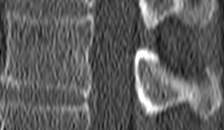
Lumbar spine CT, cropped around L1, sagittal slice.
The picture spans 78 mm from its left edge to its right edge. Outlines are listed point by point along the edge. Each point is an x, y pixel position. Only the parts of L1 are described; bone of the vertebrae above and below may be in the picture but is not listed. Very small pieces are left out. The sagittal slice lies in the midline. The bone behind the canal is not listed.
Of L1, the slice shows the vertebral body. The bony canal measures about 15 mm from front to back in the midline.
Position of the vertebral body of L1: outline (86, 2) (95, 4) (90, 52) (93, 90) (87, 102) (65, 89) (2, 85) (7, 11) (52, 17) (77, 15) (87, 9).